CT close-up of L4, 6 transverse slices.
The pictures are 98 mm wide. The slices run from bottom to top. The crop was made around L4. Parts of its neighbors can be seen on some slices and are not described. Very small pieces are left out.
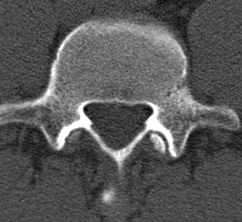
Image 1, axial, parts of L4: both inferior articular processes and the spinous process.
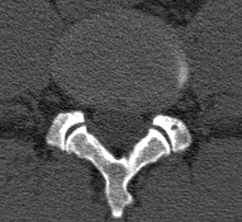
Image 2, axial, parts of L4: the vertebral body, both laminae, both inferior articular processes and the spinous process.
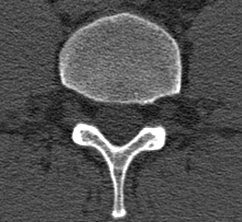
Image 3, axial, parts of L4: the vertebral body, both laminae and the spinous process.
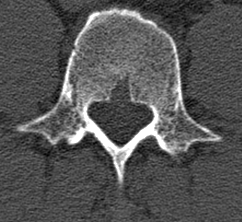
Image 4, axial, parts of L4: the vertebral body, both pedicles, both transverse processes, both laminae with the pars regions and the spinous process.
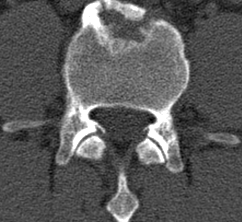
Image 5, axial, parts of L4: the vertebral body, both pedicles, both transverse processes, both superior articular processes and both laminae with the pars regions.
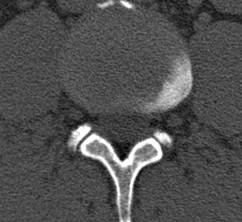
Image 6, axial, parts of L4: both superior articular processes.
Widths on image 4: right pedicle about 14 mm, left pedicle about 14 mm. The interpedicular distance on image 4 is about 25 mm. Midline anteroposterior diameter of the bony canal: about 16 mm. The vertebral body measures about 49 mm across at its waist and 38 mm from front to back.